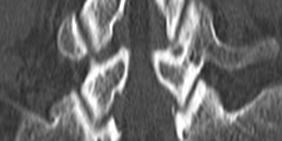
CT of the L5 vertebra, coronal slice.
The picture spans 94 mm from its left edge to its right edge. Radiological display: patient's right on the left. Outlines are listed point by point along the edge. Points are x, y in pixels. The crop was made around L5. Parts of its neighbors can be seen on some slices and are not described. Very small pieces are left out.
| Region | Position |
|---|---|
| left transverse process of L5 | outline 269,35 278,39 280,55 269,61 250,61 247,64 244,48 260,43 263,36 |
| right superior articular process of L5 | outline 71,10 76,14 79,28 89,49 58,51 56,33 |
| left superior articular process of L5 | outline 188,0 204,0 214,12 213,22 218,39 208,47 176,46 179,31 187,19 |
| right lamina and pars region of L5 | outline 121,47 132,50 130,76 110,108 81,88 91,61 86,58 65,59 59,54 59,50 89,49 95,61 103,62 106,56 116,53 |
| left lamina and pars region of L5 | outline 217,39 227,45 243,47 247,65 226,70 207,62 197,80 177,101 155,79 151,51 172,46 173,53 178,55 182,47 207,47 |
| right inferior articular process of L5 | outline 80,88 109,108 106,119 99,124 94,124 91,120 91,115 80,95 |
| left inferior articular process of L5 | outline 196,80 195,86 190,93 190,95 187,100 187,104 185,108 184,109 180,109 179,107 177,106 177,101 179,98 179,96 181,95 187,89 188,86 190,86 |
Parts of L5 on this slice: the left transverse process, both superior articular processes, both laminae with the pars regions and both inferior articular processes.